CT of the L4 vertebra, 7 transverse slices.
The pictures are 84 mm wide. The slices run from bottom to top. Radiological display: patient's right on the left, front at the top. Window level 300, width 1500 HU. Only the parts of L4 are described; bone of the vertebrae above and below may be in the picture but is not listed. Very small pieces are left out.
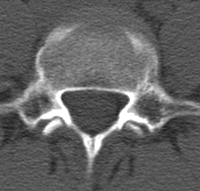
Image 1, axial, parts of L4: both inferior articular processes.
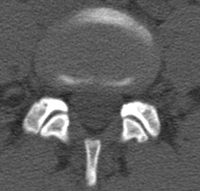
Image 2, axial, parts of L4: the vertebral body, both laminae, both inferior articular processes and the spinous process.
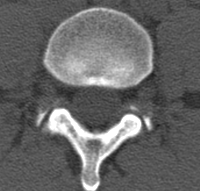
Image 3, axial, parts of L4: the vertebral body, both laminae, both inferior articular processes and the spinous process.
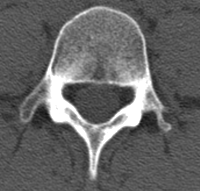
Image 4, axial, parts of L4: the vertebral body, both pedicles, both laminae with the pars regions and the spinous process.
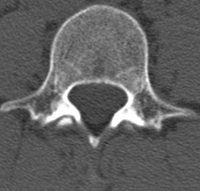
Image 5, axial, parts of L4: the vertebral body, both pedicles, both transverse processes, the right superior articular process and both laminae with the pars regions.
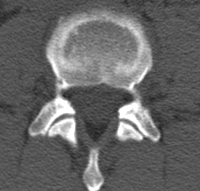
Image 6, axial, parts of L4: the vertebral body, both pedicles and both superior articular processes.
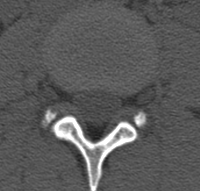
Image 7, axial, parts of L4: both superior articular processes.
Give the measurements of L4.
On image 5 the right pedicle is about 13 mm wide and the left pedicle about 11 mm. On image 5 the pedicles lie about 24 mm apart. The bony canal measures about 15 mm from front to back in the midline. The body is about 46 mm wide and 33 mm deep at mid-height.